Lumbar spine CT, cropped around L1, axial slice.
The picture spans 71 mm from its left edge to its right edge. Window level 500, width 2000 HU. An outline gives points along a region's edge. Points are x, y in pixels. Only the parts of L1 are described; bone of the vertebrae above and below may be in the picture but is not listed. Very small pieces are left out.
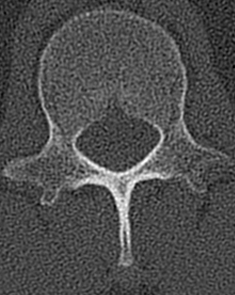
Findings: The slice cuts L1 through the vertebral body, both pedicles, both transverse processes, both laminae with the pars regions and the spinous process.
The vertebral body of L1 is at outline (99, 8) (150, 17) (175, 37) (189, 70) (186, 124) (156, 130) (121, 116) (81, 136) (48, 131) (35, 84) (41, 52) (63, 21).
Right pedicle of L1: outline (50, 131) (80, 135) (77, 143) (87, 158) (49, 159) (31, 163) (31, 157) (43, 146).
Left pedicle of L1: outline (183, 123) (200, 144) (198, 149) (151, 151) (158, 141) (158, 129).
Position of the right transverse process of L1: outline (23, 158) (31, 158) (31, 180) (13, 181) (2, 175) (10, 162).
Left transverse process of L1: outline (199, 145) (220, 149) (227, 153) (231, 161) (203, 172) (199, 163).
The right lamina and pars region of L1 is at outline (88, 157) (121, 173) (122, 196) (102, 187) (88, 186) (66, 191) (42, 205) (41, 191) (30, 178) (31, 164) (38, 160).
Position of the left lamina and pars region of L1: outline (183, 148) (198, 149) (204, 173) (196, 188) (179, 181) (154, 179) (139, 183) (130, 197) (122, 196) (119, 170) (132, 166) (150, 151).
Position of the spinous process of L1: outline (111, 194) (131, 196) (133, 264) (130, 267) (118, 265) (120, 247).